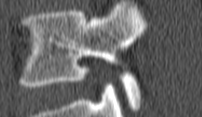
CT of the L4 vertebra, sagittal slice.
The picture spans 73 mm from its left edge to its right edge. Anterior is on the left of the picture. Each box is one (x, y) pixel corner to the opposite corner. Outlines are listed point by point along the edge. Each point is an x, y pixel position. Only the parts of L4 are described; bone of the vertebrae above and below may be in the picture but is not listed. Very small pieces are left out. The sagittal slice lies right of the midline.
- Of L4, the slice shows the vertebral body, the right pedicle, the right superior articular process, the right lamina and pars region and the right inferior articular process.
Vertebral body of L4: box (19, 9) to (89, 89).
Right pedicle of L4: box (82, 16) to (106, 60).
Right superior articular process of L4: box (106, 0) to (148, 41).
The right lamina and pars region of L4 appears in 2 pieces: outline 105,17 110,27 116,35 134,41 130,49 118,53 121,61 120,65 113,65 105,60; box (119, 67) to (138, 83).
Position of the right inferior articular process of L4: box (122, 82) to (142, 112).